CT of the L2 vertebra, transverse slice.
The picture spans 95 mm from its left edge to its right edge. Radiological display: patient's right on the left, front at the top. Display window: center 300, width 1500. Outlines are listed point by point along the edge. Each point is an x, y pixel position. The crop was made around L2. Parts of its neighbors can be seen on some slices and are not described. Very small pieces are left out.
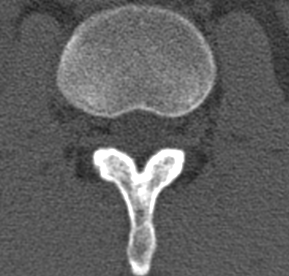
The slice cuts L2 through the vertebral body, both laminae and the spinous process.
The vertebral body of L2 is at outline 124,3 173,8 207,35 219,78 195,113 173,120 146,113 96,118 68,106 55,87 57,57 73,28.
Position of the right lamina of L2: outline 110,146 134,158 137,168 142,170 142,195 121,196 113,184 99,177 91,154 98,147.
Left lamina of L2: outline 167,147 186,151 182,174 159,196 142,195 144,164 156,151.
The spinous process of L2 is at outline 127,194 158,195 154,214 158,247 146,275 134,275 126,261 129,222 122,196.